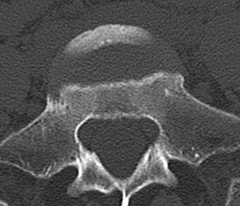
Lumbar spine CT, cropped around L5, 5 transverse slices.
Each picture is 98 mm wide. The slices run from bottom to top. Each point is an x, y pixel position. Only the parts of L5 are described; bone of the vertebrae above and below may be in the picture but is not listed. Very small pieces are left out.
Image 1, axial, parts of L5: vertebral body of L5 at (95, 38).
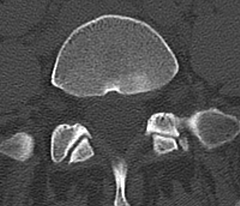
Image 2, axial, parts of L5: vertebral body of L5 at (111, 53); right inferior articular process of L5 at (83, 151); left inferior articular process of L5 at (162, 143).
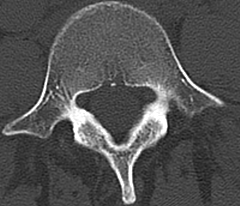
Image 3, axial, parts of L5: vertebral body of L5 at (112, 43); right pedicle of L5 at (54, 97); left pedicle of L5 at (186, 89); right transverse process of L5 at (30, 120); left transverse process of L5 at (207, 100); right lamina and pars region of L5 at (87, 131); left lamina and pars region of L5 at (153, 126); spinous process of L5 at (124, 170).
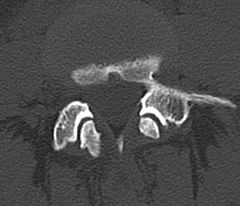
Image 4, axial, parts of L5: vertebral body of L5 at (142, 69); left pedicle of L5 at (152, 86); left transverse process of L5 at (194, 99); right superior articular process of L5 at (65, 131); left superior articular process of L5 at (170, 112); left lamina and pars region of L5 at (181, 99).
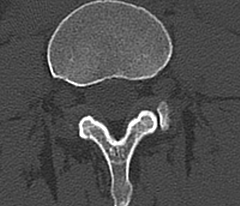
Image 5, axial, parts of L5: left superior articular process of L5 at (163, 109).